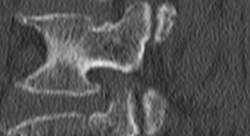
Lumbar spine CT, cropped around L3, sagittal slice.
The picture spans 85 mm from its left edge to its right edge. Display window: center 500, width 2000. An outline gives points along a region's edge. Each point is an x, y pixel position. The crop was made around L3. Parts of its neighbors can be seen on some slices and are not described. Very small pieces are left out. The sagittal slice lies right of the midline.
- Of L3, the slice shows the vertebral body, the right pedicle, the right superior articular process, the right lamina and pars region and the right inferior articular process.
Vertebral body of L3: outline (18, 11) (25, 14) (82, 11) (100, 21) (108, 20) (104, 24) (99, 48) (101, 67) (89, 74) (101, 85) (101, 92) (91, 96) (33, 96) (16, 90) (14, 81) (27, 75) (46, 56) (42, 37) (30, 26) (15, 20).
The right pedicle of L3 is at outline (121, 19) (121, 70) (111, 70) (101, 67) (99, 59) (102, 29) (105, 22).
Position of the right superior articular process of L3: outline (143, 0) (148, 0) (152, 7) (152, 31) (147, 43) (130, 34) (122, 24) (127, 6) (131, 2).
Right lamina and pars region of L3, in 2 parts: outline (122, 24) (131, 34) (146, 42) (143, 68) (137, 72) (123, 73) (121, 70); outline (147, 88) (157, 89) (166, 100) (166, 105) (164, 106) (162, 100) (157, 96) (152, 93) (147, 93).
The right inferior articular process of L3 is at outline (145, 91) (162, 99) (165, 106) (164, 124) (153, 135) (145, 134) (145, 116) (141, 103) (141, 95).